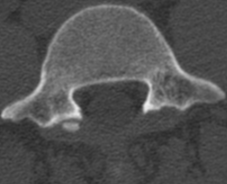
CT close-up of L5, transverse slice.
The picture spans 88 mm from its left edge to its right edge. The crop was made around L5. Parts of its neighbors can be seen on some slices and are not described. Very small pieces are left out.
Of L5, the slice shows the vertebral body, both pedicles, both transverse processes and both laminae with the pars regions.